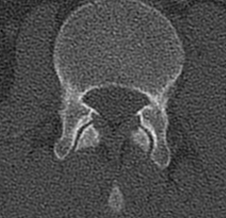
CT of the L2 vertebra, axial slice.
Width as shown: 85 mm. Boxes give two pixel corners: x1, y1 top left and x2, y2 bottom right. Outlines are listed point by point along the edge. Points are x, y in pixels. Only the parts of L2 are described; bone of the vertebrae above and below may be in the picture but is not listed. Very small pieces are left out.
Of L2, the slice shows the vertebral body, both pedicles, both superior articular processes and both laminae with the pars regions.
{"vertebral body of L2": "box x1=52 y1=0 x2=185 y2=97", "right pedicle of L2": "box x1=60 y1=94 x2=85 y2=105", "left pedicle of L2": "box x1=147 y1=94 x2=168 y2=108", "right superior articular process of L2": "box x1=53 y1=103 x2=98 y2=161", "left superior articular process of L2": "box x1=135 y1=105 x2=171 y2=168", "right lamina and pars region of L2": "outline 65,104 79,104 69,111 61,120 58,112", "left lamina and pars region of L2": "outline 151,105 166,108 169,120 168,127 161,114"}